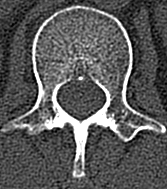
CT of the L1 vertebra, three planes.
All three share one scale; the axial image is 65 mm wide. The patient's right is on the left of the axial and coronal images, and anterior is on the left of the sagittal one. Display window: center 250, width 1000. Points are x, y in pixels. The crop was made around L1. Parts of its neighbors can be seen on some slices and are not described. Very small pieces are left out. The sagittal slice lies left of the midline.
Image 1, axial, parts of L1: vertebral body of L1 at (79, 42); right pedicle of L1 at (44, 96); left pedicle of L1 at (113, 98); right transverse process of L1 at (17, 123); left transverse process of L1 at (145, 123); right lamina and pars region of L1 at (40, 117); left lamina and pars region of L1 at (122, 120); spinous process of L1 at (78, 170).
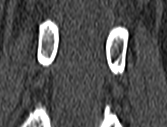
Image 2, coronal, parts of L1: right pedicle of L1 at (48, 32); left pedicle of L1 at (117, 40).
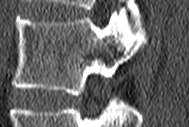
Image 3, sagittal, parts of L1: vertebral body of L1 at (52, 55); left pedicle of L1 at (96, 63); left superior articular process of L1 at (119, 26); left lamina and pars region of L1 at (117, 52).
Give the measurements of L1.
Width of the left pedicle on image 1: about 8 mm. The bony canal measures about 14 mm from front to back in the midline.